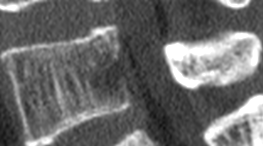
CT of the L5 vertebra, sagittal slice.
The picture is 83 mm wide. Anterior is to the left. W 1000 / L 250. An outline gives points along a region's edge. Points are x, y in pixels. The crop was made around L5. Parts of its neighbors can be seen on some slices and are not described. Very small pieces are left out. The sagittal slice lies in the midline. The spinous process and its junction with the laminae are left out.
{"vertebral body of L5": "outline (96, 28) (118, 29) (132, 105) (88, 118) (48, 145) (26, 145) (1, 56) (22, 43) (77, 41)"}
Parts of L5 on this slice: the vertebral body. The bony canal measures about 13 mm from front to back in the midline.